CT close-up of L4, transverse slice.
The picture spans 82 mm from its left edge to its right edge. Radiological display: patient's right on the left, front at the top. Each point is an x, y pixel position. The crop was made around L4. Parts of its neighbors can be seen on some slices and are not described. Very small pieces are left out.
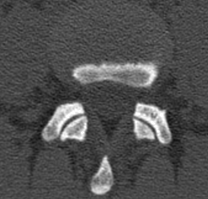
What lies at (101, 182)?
The spinous process of L4.
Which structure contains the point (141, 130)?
The left inferior articular process of L4.
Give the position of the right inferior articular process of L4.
(72, 131).